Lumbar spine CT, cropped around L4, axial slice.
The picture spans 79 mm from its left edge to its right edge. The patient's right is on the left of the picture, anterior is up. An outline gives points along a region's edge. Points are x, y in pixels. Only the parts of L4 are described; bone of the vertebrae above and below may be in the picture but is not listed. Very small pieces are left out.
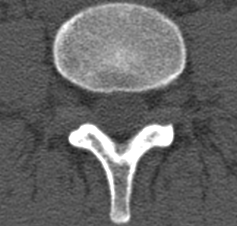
Parts of L4 on this slice: the vertebral body, both laminae and the spinous process.
The vertebral body of L4 is at outline (110, 0) (152, 5) (183, 27) (189, 61) (173, 86) (105, 97) (55, 73) (50, 44) (58, 24).
Right lamina of L4: outline (83, 121) (100, 126) (120, 146) (120, 171) (104, 173) (104, 167) (93, 152) (69, 145) (67, 135).
Left lamina of L4: outline (163, 120) (173, 120) (173, 143) (151, 148) (139, 160) (136, 170) (120, 171) (120, 146) (145, 124) (161, 124).
Spinous process of L4: outline (135, 170) (130, 221) (121, 225) (112, 223) (108, 216) (109, 186) (103, 172).